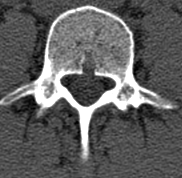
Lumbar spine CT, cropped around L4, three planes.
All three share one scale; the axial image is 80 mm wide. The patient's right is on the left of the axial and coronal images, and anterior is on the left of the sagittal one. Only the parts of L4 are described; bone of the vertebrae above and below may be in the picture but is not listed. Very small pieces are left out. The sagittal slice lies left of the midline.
Image 1, axial, parts of L4: the vertebral body, both pedicles, both transverse processes, the right superior articular process, both laminae with the pars regions and the spinous process.
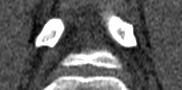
Image 2, coronal, parts of L4: the vertebral body and both pedicles.
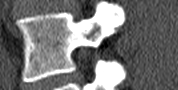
Image 3, sagittal, parts of L4: the vertebral body, the left pedicle, the left superior articular process and the left lamina and pars region.
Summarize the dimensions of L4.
- On image 1 the right pedicle is about 9 mm wide and the left pedicle about 9 mm.
- On image 1 the pedicles lie about 23 mm apart.